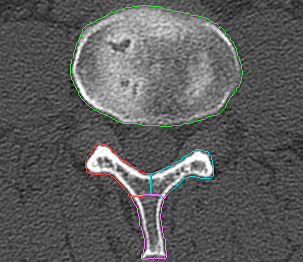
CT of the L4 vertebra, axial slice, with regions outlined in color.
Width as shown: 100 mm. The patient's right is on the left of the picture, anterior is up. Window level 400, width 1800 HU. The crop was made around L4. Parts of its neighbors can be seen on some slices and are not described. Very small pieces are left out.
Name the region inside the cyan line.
The left lamina of L4.
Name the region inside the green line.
The vertebral body of L4.
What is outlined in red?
The right lamina of L4.
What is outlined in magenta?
The spinous process of L4.